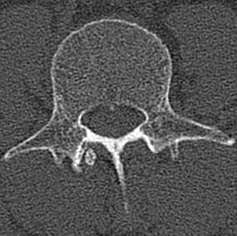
CT close-up of L3, three planes.
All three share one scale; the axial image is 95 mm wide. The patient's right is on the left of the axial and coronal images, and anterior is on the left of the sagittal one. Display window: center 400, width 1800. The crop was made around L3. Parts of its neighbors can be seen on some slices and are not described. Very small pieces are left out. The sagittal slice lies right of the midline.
Image 1, axial, parts of L3: the vertebral body, both pedicles, both transverse processes, the right superior articular process, both laminae with the pars regions and the spinous process.
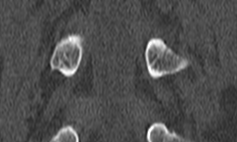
Image 2, coronal, parts of L3: both pedicles.
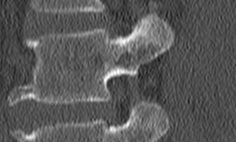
Image 3, sagittal, parts of L3: the vertebral body, the right pedicle, the right superior articular process and the right lamina and pars region.
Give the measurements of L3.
Widths on image 1: right pedicle about 13 mm, left pedicle about 13 mm. The interpedicular distance on image 1 is about 24 mm. The bony canal measures about 11 mm from front to back in the midline.